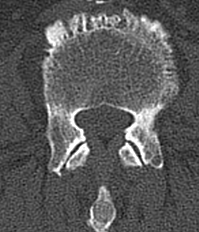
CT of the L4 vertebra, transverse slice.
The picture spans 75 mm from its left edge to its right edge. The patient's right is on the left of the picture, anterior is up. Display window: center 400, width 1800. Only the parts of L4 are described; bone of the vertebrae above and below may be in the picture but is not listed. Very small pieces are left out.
Findings: The slice cuts L4 through the vertebral body, both pedicles, both superior articular processes and the right lamina and pars region. Width of the right pedicle on this slice: about 10 mm.